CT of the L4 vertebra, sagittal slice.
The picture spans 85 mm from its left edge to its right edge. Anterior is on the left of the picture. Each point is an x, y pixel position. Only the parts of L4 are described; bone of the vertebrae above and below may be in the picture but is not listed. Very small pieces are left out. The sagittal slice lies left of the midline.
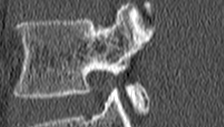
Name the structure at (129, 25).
The left superior articular process of L4.
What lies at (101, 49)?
The left pedicle of L4.
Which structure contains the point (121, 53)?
The left lamina and pars region of L4.
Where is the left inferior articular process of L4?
(138, 97).
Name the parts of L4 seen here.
The vertebral body, the left pedicle, the left superior articular process, the left lamina and pars region and the left inferior articular process.